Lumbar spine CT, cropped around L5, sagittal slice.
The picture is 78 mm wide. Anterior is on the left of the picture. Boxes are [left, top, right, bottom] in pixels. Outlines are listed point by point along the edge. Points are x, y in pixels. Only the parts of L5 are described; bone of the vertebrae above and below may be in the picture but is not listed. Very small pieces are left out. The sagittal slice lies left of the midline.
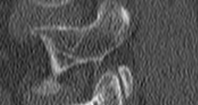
Findings: Of L5, the slice shows the vertebral body, the left pedicle, the left superior articular process, the left lamina and pars region and the left inferior articular process.
Vertebral body of L5: outline 42,26 81,27 75,35 71,36 67,46 57,52 59,53 57,61 60,74 58,78 59,81 66,85 66,90 50,96 38,95 33,91 36,86 41,85 42,81 50,77 48,76 51,72 49,52 44,45 44,41 38,35 26,32 27,27.
The left pedicle of L5 is at box [57, 19, 100, 74].
Left superior articular process of L5: box [95, 0, 131, 25].
The left lamina and pars region of L5 appears in 2 pieces: box [92, 20, 133, 63]; box [117, 65, 135, 74].
The left inferior articular process of L5 is at box [119, 73, 135, 99].